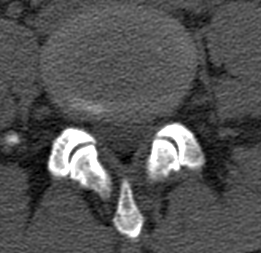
CT close-up of L4, axial slice.
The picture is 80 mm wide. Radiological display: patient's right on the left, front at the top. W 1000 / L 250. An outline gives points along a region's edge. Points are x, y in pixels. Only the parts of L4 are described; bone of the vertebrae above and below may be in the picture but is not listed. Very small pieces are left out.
Parts of L4 on this slice: both laminae, both inferior articular processes and the spinous process.
The right lamina of L4 is at outline 98,153 100,162 111,178 112,190 107,198 79,185 90,171.
Position of the left lamina of L4: outline 151,148 169,172 164,181 150,182 147,179 146,163.
Right inferior articular process of L4: outline 92,144 97,153 90,172 83,181 74,182 69,175 71,158 79,148.
Left inferior articular process of L4: outline 156,138 167,139 177,149 182,164 178,172 169,174 161,165 151,148.
Spinous process of L4: outline 126,191 134,194 144,218 142,233 136,240 119,233 113,224 118,196.